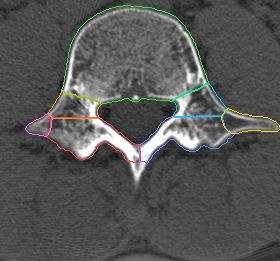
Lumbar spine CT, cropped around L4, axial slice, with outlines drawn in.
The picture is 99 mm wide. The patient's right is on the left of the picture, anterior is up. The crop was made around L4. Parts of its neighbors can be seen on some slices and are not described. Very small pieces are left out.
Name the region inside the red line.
The right lamina and pars region of L4.
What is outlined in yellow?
The left transverse process of L4.
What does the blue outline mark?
The left lamina and pars region of L4.
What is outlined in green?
The vertebral body of L4.
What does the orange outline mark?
The right pedicle of L4.
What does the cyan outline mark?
The left pedicle of L4.
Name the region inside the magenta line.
The right transverse process of L4.